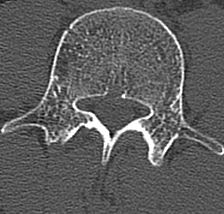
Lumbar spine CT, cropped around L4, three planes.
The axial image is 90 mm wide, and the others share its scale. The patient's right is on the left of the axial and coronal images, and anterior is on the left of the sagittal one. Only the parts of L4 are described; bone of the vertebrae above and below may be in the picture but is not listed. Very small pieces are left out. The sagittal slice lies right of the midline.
Image 1, axial, parts of L4: the vertebral body, both pedicles, both transverse processes, the left superior articular process, both laminae with the pars regions and the spinous process.
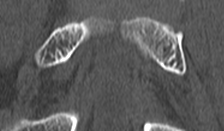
Image 2, coronal, parts of L4: the vertebral body and both pedicles.
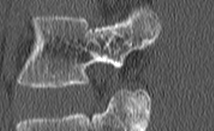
Image 3, sagittal, parts of L4: the vertebral body, the right pedicle, the right superior articular process and the right lamina and pars region.
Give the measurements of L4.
Width of the right pedicle on image 1: about 13 mm. The bony canal measures about 12 mm from front to back in the midline.